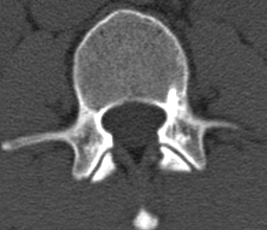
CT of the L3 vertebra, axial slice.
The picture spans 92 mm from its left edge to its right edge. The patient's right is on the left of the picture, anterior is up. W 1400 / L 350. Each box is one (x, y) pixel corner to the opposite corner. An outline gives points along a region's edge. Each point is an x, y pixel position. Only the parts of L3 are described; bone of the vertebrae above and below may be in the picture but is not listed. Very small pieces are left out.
Parts of L3 on this slice: the vertebral body, both pedicles, both transverse processes, both superior articular processes and both laminae with the pars regions. On this slice the right pedicle is about 9 mm wide and the left pedicle about 9 mm.
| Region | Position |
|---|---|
| vertebral body of L3 | box (71, 8) to (189, 111) |
| right pedicle of L3 | box (72, 104) to (108, 126) |
| left pedicle of L3 | box (157, 94) to (194, 121) |
| right transverse process of L3 | box (2, 128) to (67, 151) |
| left transverse process of L3 | box (202, 120) to (239, 130) |
| right superior articular process of L3 | box (71, 129) to (112, 181) |
| left superior articular process of L3 | box (157, 120) to (207, 171) |
| right lamina and pars region of L3 | outline 77,125 102,125 107,131 98,129 84,135 78,142 75,153 71,147 64,142 67,128 |
| left lamina and pars region of L3 | outline 191,116 202,120 205,130 204,150 198,142 184,128 175,122 171,122 185,119 |